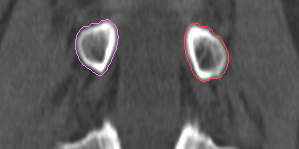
Lumbar spine CT, cropped around L3, coronal slice, with regions outlined in color.
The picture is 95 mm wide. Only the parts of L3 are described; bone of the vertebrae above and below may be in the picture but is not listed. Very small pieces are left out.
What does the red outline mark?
The left pedicle of L3.
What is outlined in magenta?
The right pedicle of L3.